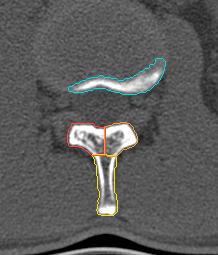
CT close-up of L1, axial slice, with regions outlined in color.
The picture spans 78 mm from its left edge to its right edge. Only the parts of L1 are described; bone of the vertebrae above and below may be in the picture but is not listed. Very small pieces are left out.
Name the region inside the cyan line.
The vertebral body of L1.
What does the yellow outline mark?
The spinous process of L1.
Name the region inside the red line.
The right lamina of L1.
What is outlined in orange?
The left lamina of L1.